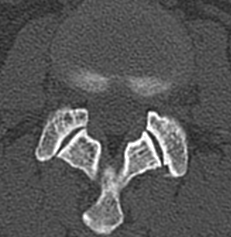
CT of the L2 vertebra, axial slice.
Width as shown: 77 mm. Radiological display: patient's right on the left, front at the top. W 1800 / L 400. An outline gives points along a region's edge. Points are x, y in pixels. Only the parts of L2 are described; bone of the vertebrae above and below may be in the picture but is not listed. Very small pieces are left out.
- Of L2, the slice shows both laminae, both inferior articular processes and the spinous process.
Right lamina of L2: outline (89, 135) (97, 138) (103, 148) (99, 176) (95, 180) (68, 165) (85, 147).
The left lamina of L2 is at outline (129, 141) (135, 142) (148, 171) (127, 184) (109, 181) (110, 167) (117, 173) (122, 167) (124, 148).
The right inferior articular process of L2 is at outline (82, 129) (88, 131) (89, 137) (81, 153) (69, 163) (57, 158) (59, 150) (77, 131).
The left inferior articular process of L2 is at outline (144, 131) (153, 139) (162, 161) (161, 167) (152, 171) (141, 160) (134, 141).
Spinous process of L2: outline (105, 179) (126, 184) (121, 192) (124, 222) (111, 234) (101, 235) (84, 223) (82, 214) (98, 198).